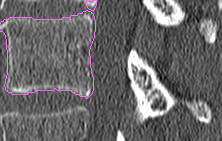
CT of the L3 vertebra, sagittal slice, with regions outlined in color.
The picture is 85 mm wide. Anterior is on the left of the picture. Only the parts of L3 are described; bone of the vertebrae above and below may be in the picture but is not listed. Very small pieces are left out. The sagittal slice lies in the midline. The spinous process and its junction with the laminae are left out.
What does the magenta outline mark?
The vertebral body of L3.